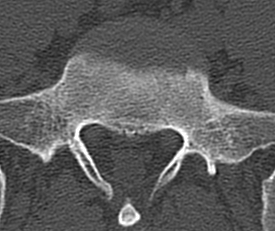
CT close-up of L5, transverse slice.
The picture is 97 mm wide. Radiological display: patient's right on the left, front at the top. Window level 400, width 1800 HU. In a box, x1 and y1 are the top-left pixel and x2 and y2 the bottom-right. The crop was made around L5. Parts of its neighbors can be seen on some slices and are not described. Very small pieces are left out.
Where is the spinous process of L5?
Box x1=116 y1=199 x2=142 y2=227.
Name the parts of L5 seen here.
The spinous process.